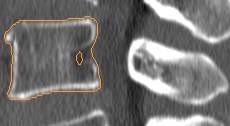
CT close-up of L4, sagittal slice, with regions outlined in color.
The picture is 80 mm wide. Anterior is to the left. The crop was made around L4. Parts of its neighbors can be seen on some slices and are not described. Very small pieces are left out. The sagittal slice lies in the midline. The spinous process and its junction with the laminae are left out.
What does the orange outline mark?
The vertebral body of L4.